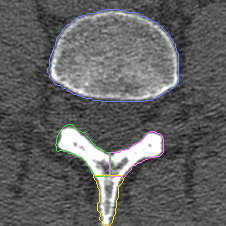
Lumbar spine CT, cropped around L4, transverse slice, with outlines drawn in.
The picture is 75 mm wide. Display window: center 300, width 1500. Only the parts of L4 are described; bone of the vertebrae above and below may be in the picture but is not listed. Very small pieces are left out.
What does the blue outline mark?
The vertebral body of L4.
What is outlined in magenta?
The left lamina of L4.
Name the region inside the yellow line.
The spinous process of L4.
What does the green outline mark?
The right lamina of L4.